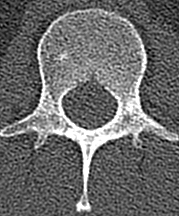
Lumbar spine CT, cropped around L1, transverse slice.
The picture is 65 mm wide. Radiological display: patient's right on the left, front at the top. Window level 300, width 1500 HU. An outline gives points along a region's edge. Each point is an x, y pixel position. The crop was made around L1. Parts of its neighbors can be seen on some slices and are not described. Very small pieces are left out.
- Of L1, the slice shows the vertebral body, both pedicles, both transverse processes, both laminae with the pars regions and the spinous process.
- Widths on this slice: right pedicle about 9 mm, left pedicle about 9 mm.
- On this slice the pedicles lie about 19 mm apart.
Position of the vertebral body of L1: outline 97,6 126,17 145,42 141,98 114,98 91,84 65,97 39,96 40,36 65,11.
Position of the right pedicle of L1: outline 43,93 64,95 62,103 65,114 33,115 40,95.
The left pedicle of L1 is at outline 116,96 139,96 142,108 147,116 115,116.
Right transverse process of L1: outline 30,114 33,114 32,123 28,132 10,137 0,136 3,127.
Left transverse process of L1: outline 147,116 178,133 178,140 170,142 156,136 151,131.
Position of the right lamina and pars region of L1: outline 34,114 65,114 81,127 89,129 88,150 80,149 76,142 57,135 51,136 35,150 36,134 29,131.
Left lamina and pars region of L1: outline 128,115 147,116 151,131 140,136 144,143 142,149 134,148 131,144 132,138 127,136 110,141 97,150 88,150 89,129 96,129 115,116.
The spinous process of L1 is at outline 81,149 96,150 91,166 87,191 91,210 78,212 76,204 83,192.